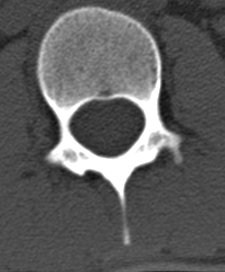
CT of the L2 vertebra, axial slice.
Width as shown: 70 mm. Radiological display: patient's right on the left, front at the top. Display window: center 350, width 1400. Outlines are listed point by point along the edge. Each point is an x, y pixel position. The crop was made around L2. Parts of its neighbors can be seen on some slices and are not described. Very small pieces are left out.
Parts of L2 on this slice: the vertebral body, both pedicles, both laminae with the pars regions and the spinous process. On this slice the left pedicle is about 5 mm wide.
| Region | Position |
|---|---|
| vertebral body of L2 | outline 90,5 129,14 150,30 163,56 159,102 139,109 121,100 97,102 68,121 46,104 35,77 42,38 63,13 |
| right pedicle of L2 | outline 58,119 70,119 70,129 80,144 58,144 60,137 |
| left pedicle of L2 | outline 155,102 159,102 162,121 167,130 142,132 145,120 140,108 |
| right lamina and pars region of L2 | outline 61,143 82,144 95,153 114,157 117,180 91,171 77,176 60,165 47,162 44,158 46,154 |
| left lamina and pars region of L2 | outline 164,130 184,137 180,148 183,162 176,164 173,154 163,150 153,163 138,168 128,181 119,182 114,157 124,152 142,132 |
| spinous process of L2 | outline 105,177 109,179 118,180 120,182 127,181 125,187 125,211 117,194 104,178 |